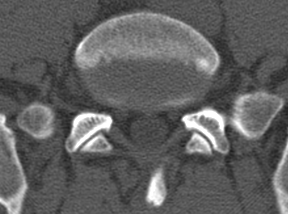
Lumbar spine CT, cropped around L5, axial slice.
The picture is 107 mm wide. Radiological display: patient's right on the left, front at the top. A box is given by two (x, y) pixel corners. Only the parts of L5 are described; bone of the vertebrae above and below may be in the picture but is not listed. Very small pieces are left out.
Of L5, the slice shows the vertebral body and both inferior articular processes.
The vertebral body of L5 is at box (74, 11)-(219, 74).
Position of the right inferior articular process of L5: box (81, 133)-(109, 153).
The left inferior articular process of L5 is at box (189, 132)-(212, 155).